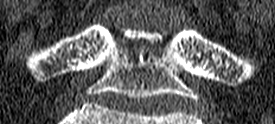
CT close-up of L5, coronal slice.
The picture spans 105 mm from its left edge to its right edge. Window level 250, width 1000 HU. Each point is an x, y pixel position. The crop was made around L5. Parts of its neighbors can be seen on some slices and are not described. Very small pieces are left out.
The vertebral body of L5 is at (126, 73).
Position of the right pedicle of L5: (81, 52).
Position of the left pedicle of L5: (202, 57).
Right transverse process of L5: (34, 62).
The left transverse process of L5 is at (246, 70).
Parts of L5 on this slice: the vertebral body, both pedicles and both transverse processes.